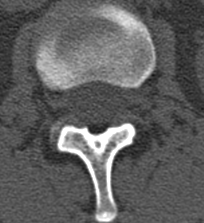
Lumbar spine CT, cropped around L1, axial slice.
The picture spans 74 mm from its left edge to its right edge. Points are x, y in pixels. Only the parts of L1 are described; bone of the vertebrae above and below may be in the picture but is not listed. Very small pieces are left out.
Parts of L1 on this slice: the vertebral body, both laminae and the spinous process.
Position of the vertebral body of L1: (126, 58).
The right lamina of L1 is at (75, 140).
Left lamina of L1: (115, 138).
The spinous process of L1 is at (106, 211).